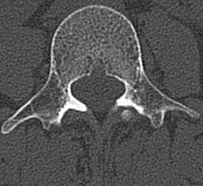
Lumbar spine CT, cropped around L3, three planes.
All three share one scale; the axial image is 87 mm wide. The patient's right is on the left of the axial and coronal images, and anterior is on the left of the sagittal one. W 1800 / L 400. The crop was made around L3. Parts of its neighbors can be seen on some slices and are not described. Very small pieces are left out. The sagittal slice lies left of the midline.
Image 1, axial, parts of L3: the vertebral body, both pedicles, both transverse processes, the right superior articular process and both laminae with the pars regions.
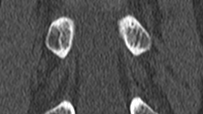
Image 2, coronal, parts of L3: the vertebral body and both pedicles.
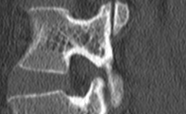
Image 3, sagittal, parts of L3: the vertebral body, the left pedicle, the left superior articular process, the left lamina and pars region and the left inferior articular process.
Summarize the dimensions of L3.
Widths on image 1: right pedicle about 11 mm, left pedicle about 11 mm. The interpedicular distance on image 1 is about 23 mm.